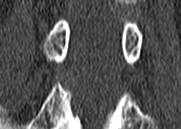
Lumbar spine CT, cropped around L2, coronal slice.
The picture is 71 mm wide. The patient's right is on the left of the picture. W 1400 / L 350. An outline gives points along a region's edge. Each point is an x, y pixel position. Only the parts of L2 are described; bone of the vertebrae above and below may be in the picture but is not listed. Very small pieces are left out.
Of L2, the slice shows the vertebral body and both pedicles. On this slice the right pedicle is about 10 mm wide and the left pedicle about 8 mm. On this slice the pedicles lie about 21 mm apart.
Vertebral body of L2: outline (126, 18) (135, 21) (142, 34) (137, 28) (133, 28) (131, 30) (130, 28) (126, 28) (123, 31).
The right pedicle of L2 is at outline (59, 20) (69, 23) (71, 35) (68, 55) (59, 64) (47, 60) (43, 45) (47, 34).
The left pedicle of L2 is at outline (125, 28) (138, 28) (142, 34) (140, 58) (133, 65) (126, 63) (122, 53) (121, 39).